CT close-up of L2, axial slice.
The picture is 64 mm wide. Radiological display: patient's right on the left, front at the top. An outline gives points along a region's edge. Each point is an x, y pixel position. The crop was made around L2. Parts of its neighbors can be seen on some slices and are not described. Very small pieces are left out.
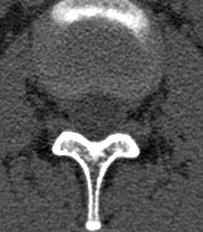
{"right lamina of L2": "outline 67,130 74,130 95,142 95,170 83,170 70,157 52,153 51,145 55,139", "left lamina of L2": "outline 114,133 125,133 133,137 140,148 140,155 137,158 115,160 106,173 96,171 95,142", "spinous process of L2": "outline 85,169 105,173 99,211 101,229 96,231 85,229 87,220"}
Of L2, the slice shows both laminae and the spinous process.